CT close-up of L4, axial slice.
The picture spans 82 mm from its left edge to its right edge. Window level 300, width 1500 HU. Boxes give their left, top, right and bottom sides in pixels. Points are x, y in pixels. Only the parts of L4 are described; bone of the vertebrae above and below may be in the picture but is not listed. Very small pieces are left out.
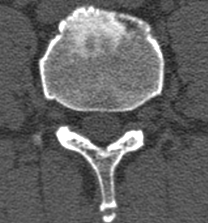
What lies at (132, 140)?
The left lamina of L4.
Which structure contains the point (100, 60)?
The vertebral body of L4.
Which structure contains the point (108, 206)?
The spinous process of L4.
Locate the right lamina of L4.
Box left=54, top=126, right=106, bottom=171.